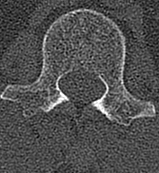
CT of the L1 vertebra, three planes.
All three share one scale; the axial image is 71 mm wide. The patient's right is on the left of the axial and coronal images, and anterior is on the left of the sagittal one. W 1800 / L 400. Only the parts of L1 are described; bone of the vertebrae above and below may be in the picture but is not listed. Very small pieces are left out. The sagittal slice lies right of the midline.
Image 1, axial, parts of L1: the vertebral body, both pedicles, both transverse processes, the left superior articular process and both laminae with the pars regions.
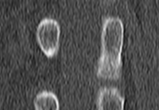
Image 2, coronal, parts of L1: the vertebral body and the right pedicle.
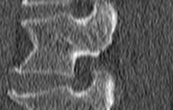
Image 3, sagittal, parts of L1: the vertebral body, the right pedicle, the right superior articular process and the right lamina and pars region.
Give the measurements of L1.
Summary: On image 1 the right pedicle is about 9 mm wide and the left pedicle about 9 mm. The interpedicular distance on image 1 is about 20 mm.